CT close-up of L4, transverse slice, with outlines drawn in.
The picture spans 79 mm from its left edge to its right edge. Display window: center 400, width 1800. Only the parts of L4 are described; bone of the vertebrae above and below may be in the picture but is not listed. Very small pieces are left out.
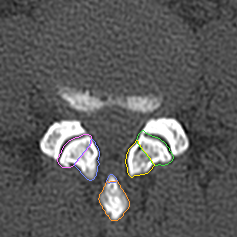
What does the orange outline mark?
The spinous process of L4.
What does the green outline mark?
The left inferior articular process of L4.
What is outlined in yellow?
The left lamina of L4.
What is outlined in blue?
The right lamina of L4.
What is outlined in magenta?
The right inferior articular process of L4.